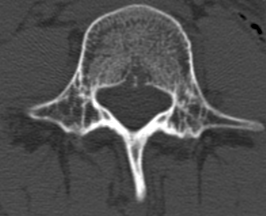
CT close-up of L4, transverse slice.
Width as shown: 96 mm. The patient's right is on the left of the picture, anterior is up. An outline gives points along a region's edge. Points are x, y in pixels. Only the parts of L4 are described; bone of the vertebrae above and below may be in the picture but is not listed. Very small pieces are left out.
Of L4, the slice shows the vertebral body, both pedicles, both transverse processes, both laminae with the pars regions and the spinous process. On this slice the right pedicle is about 11 mm wide and the left pedicle about 11 mm. The interpedicular distance on this slice is about 26 mm.
Vertebral body of L4: outline 133,1 164,8 183,23 199,82 166,94 130,85 100,89 72,74 89,23.
Position of the right pedicle of L4: outline 73,74 102,88 98,92 97,97 106,108 84,108 60,104 58,95.
The left pedicle of L4 is at outline 197,81 210,105 206,115 158,115 171,104 171,99 166,92 175,91.
The right transverse process of L4 is at outline 58,96 60,104 56,123 35,120 27,116 26,110 29,107.
Position of the left transverse process of L4: outline 210,106 228,115 260,121 265,125 265,129 261,132 209,129 205,115.
Position of the right lamina and pars region of L4: outline 60,104 107,108 127,127 135,130 135,151 127,153 121,138 106,128 86,136 65,134 55,124.
Position of the left lamina and pars region of L4: outline 157,114 205,115 209,129 197,140 173,138 158,132 143,152 136,151 135,130.
The spinous process of L4 is at outline 135,150 143,152 147,188 146,199 141,202 135,199 127,159 127,153.